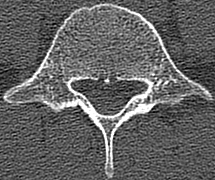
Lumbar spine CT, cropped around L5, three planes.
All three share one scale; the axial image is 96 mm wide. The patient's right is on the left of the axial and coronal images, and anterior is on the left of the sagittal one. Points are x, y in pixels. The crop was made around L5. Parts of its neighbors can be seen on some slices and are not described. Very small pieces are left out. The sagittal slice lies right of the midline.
Image 1, axial, parts of L5: vertebral body of L5 at (104, 42); right pedicle of L5 at (51, 80); left pedicle of L5 at (167, 82); right transverse process of L5 at (24, 91); left transverse process of L5 at (189, 88); right superior articular process of L5 at (56, 109); right lamina and pars region of L5 at (69, 100); left lamina and pars region of L5 at (139, 105); spinous process of L5 at (107, 134).
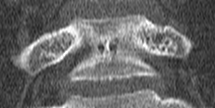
Image 2, coronal, parts of L5: vertebral body of L5 at (111, 39); right pedicle of L5 at (53, 47); left pedicle of L5 at (160, 40); right transverse process of L5 at (27, 57); left transverse process of L5 at (186, 39).
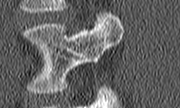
Image 3, sagittal, parts of L5: vertebral body of L5 at (53, 41); right pedicle of L5 at (81, 44); right superior articular process of L5 at (109, 28); right lamina and pars region of L5 at (99, 47).
Summary: The bony canal measures about 14 mm from front to back in the midline.